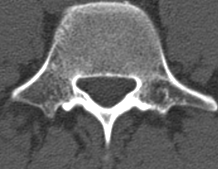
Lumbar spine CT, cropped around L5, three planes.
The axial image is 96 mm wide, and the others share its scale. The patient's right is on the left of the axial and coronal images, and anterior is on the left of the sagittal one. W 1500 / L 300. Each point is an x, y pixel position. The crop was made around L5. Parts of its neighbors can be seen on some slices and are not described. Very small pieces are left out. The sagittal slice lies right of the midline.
Image 1, axial, parts of L5: vertebral body of L5 at (104, 39); right pedicle of L5 at (52, 80); left pedicle of L5 at (157, 80); right transverse process of L5 at (26, 93); left transverse process of L5 at (180, 94); right lamina and pars region of L5 at (48, 103); left lamina and pars region of L5 at (144, 101); spinous process of L5 at (107, 128).
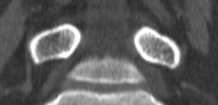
Image 2, coronal, parts of L5: vertebral body of L5 at (98, 68); right pedicle of L5 at (62, 41); left pedicle of L5 at (153, 47); right transverse process of L5 at (34, 40).
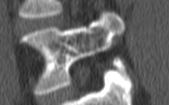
Image 3, sagittal, parts of L5: vertebral body of L5 at (51, 42); right pedicle of L5 at (79, 38); right superior articular process of L5 at (108, 22); right lamina and pars region of L5 at (101, 42).
Summary: The bony canal measures about 12 mm from front to back in the midline.